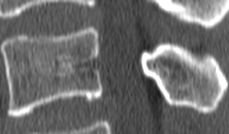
CT close-up of L4, sagittal slice.
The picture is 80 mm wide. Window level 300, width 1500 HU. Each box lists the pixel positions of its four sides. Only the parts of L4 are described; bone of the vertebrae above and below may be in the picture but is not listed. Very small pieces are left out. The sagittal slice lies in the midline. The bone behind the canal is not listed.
Parts of L4 on this slice: the vertebral body.
Position of the vertebral body of L4: box left=0, top=27, right=104, bottom=116.